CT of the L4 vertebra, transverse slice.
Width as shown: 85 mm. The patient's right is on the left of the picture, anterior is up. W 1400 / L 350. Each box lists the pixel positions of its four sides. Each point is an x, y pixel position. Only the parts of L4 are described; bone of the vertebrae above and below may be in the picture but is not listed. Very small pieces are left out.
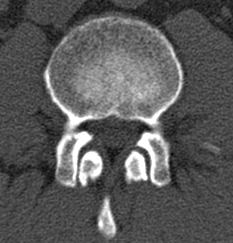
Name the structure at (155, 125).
The left pedicle of L4.
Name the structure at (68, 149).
The right superior articular process of L4.
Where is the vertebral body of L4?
Box left=42, top=14, right=184, bottom=122.